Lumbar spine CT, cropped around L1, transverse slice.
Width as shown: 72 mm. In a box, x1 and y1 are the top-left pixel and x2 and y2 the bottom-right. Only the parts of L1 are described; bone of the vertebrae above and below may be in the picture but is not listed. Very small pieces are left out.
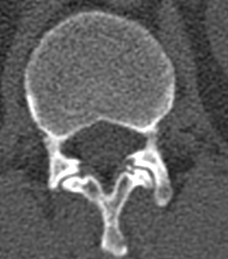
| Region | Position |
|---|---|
| vertebral body of L1 | box x1=23 y1=10 x2=177 y2=140 |
| right pedicle of L1 | box x1=44 y1=135 x2=64 y2=149 |
| left pedicle of L1 | box x1=139 y1=127 x2=158 y2=146 |
| right superior articular process of L1 | box x1=47 y1=153 x2=80 y2=193 |
| left superior articular process of L1 | box x1=128 y1=148 x2=174 y2=207 |
| right lamina and pars region of L1 | box x1=46 y1=148 x2=62 y2=165 |
The slice cuts L1 through the vertebral body, both pedicles, both superior articular processes and the right lamina and pars region.